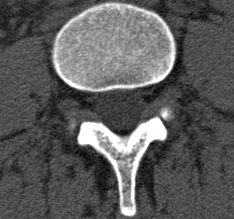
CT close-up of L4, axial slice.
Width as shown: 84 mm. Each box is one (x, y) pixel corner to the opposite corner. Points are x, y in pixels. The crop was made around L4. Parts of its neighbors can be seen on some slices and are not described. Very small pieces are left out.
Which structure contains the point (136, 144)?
The left lamina of L4.
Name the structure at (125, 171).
The spinous process of L4.
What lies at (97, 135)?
The right lamina of L4.
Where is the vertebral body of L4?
Box (51, 1) to (177, 93).
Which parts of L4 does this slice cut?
The vertebral body, both laminae and the spinous process.